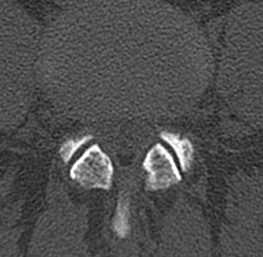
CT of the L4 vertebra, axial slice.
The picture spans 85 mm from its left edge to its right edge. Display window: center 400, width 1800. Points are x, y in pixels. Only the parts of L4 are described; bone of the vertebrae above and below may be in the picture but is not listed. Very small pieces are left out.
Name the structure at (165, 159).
The left inferior articular process of L4.
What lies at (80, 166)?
The right inferior articular process of L4.
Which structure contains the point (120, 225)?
The spinous process of L4.
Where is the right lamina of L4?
(99, 176).
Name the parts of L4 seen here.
Both laminae, both inferior articular processes and the spinous process.